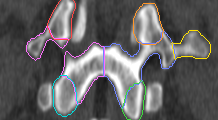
CT of the L3 vertebra, coronal slice, with outlines drawn in.
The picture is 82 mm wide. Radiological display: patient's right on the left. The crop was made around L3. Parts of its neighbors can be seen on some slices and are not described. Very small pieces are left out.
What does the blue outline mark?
The left lamina and pars region of L3.
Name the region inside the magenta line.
The right lamina and pars region of L3.
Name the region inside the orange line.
The left superior articular process of L3.
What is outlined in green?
The left inferior articular process of L3.
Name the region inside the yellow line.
The left transverse process of L3.
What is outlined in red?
The right superior articular process of L3.
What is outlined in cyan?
The right inferior articular process of L3.